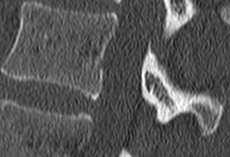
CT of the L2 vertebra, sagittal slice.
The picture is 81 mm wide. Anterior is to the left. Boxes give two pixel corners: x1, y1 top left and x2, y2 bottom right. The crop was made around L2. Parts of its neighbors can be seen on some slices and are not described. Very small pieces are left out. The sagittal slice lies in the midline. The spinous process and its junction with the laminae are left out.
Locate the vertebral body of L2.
Box x1=1 y1=0 x2=120 y2=101.
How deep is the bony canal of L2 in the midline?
Midline anteroposterior diameter of the bony canal: about 13 mm.